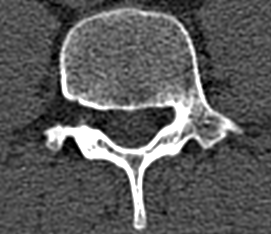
CT of the L4 vertebra, axial slice.
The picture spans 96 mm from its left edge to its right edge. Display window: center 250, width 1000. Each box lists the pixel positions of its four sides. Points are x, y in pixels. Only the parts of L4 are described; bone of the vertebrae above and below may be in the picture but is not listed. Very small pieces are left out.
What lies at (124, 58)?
The vertebral body of L4.
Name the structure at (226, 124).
The left transverse process of L4.
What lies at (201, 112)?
The left pedicle of L4.
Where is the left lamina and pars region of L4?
Box left=134, top=123, right=226, bottom=163.
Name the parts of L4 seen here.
The vertebral body, the left pedicle, both transverse processes, both laminae with the pars regions and the spinous process.